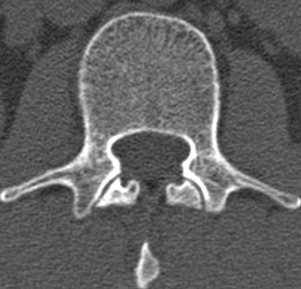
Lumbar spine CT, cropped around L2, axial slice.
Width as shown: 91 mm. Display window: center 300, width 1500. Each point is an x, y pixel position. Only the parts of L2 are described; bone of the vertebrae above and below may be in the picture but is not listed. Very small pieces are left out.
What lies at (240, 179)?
The left transverse process of L2.
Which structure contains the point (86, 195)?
The right superior articular process of L2.
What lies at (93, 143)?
The right pedicle of L2.
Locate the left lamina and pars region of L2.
(218, 168).
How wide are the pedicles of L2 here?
On this slice the right pedicle is about 9 mm wide and the left pedicle about 9 mm.